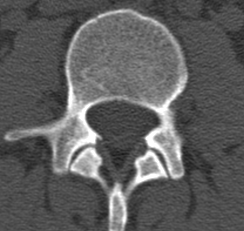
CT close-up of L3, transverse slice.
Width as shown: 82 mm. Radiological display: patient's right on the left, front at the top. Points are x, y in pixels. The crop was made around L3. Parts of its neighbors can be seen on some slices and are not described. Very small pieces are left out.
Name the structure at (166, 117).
The left pedicle of L3.
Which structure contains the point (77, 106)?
The right pedicle of L3.
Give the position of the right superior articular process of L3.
(81, 135).